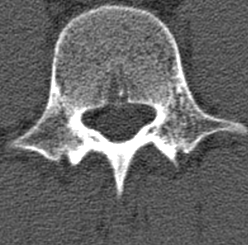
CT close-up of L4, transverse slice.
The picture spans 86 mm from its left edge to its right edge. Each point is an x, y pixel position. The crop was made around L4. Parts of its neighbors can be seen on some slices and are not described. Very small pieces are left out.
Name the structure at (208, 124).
The left transverse process of L4.
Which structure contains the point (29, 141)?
The right transverse process of L4.
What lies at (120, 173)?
The spinous process of L4.
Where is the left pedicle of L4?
(184, 109).
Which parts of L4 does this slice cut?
The vertebral body, both pedicles, both transverse processes, both laminae with the pars regions and the spinous process.
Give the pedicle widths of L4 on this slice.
On this slice the right pedicle is about 14 mm wide and the left pedicle about 14 mm.